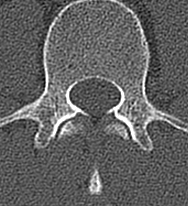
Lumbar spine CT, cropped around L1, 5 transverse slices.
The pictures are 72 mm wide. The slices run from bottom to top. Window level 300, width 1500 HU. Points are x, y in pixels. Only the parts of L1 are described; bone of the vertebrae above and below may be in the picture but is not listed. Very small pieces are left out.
Image 1, axial, parts of L1: right inferior articular process of L1 at (68, 129); left inferior articular process of L1 at (116, 128); spinous process of L1 at (96, 186).
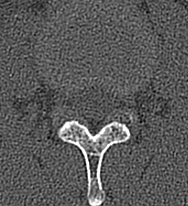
Image 2, axial, parts of L1: right lamina of L1 at (73, 132); left lamina of L1 at (112, 133); spinous process of L1 at (93, 158).
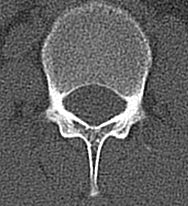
Image 3, axial, parts of L1: vertebral body of L1 at (98, 44); right pedicle of L1 at (56, 103); left pedicle of L1 at (134, 105); right lamina and pars region of L1 at (70, 126); left lamina and pars region of L1 at (119, 126); spinous process of L1 at (93, 151).
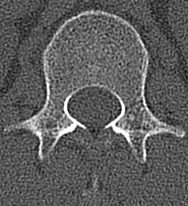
Image 4, axial, parts of L1: vertebral body of L1 at (94, 48); right pedicle of L1 at (50, 105); left pedicle of L1 at (141, 108); right transverse process of L1 at (27, 124); left transverse process of L1 at (160, 127); right superior articular process of L1 at (46, 146); left superior articular process of L1 at (139, 152); right lamina and pars region of L1 at (43, 123); left lamina and pars region of L1 at (145, 125).
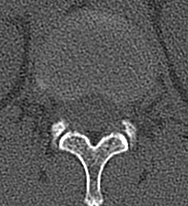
Image 5, axial, parts of L1: right superior articular process of L1 at (58, 128); left superior articular process of L1 at (128, 127).
On image 4 the right pedicle is about 9 mm wide and the left pedicle about 11 mm. The interpedicular distance on image 4 is about 20 mm. Midline anteroposterior diameter of the bony canal: about 15 mm. The body is about 40 mm wide and 30 mm deep at mid-height.